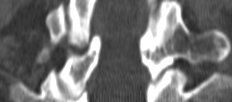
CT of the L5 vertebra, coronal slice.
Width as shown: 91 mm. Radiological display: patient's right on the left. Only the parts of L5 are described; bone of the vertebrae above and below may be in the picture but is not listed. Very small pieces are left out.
The slice cuts L5 through the left transverse process, both superior articular processes, both laminae with the pars regions and the right inferior articular process.